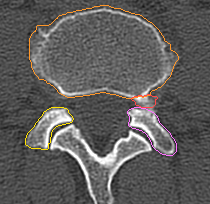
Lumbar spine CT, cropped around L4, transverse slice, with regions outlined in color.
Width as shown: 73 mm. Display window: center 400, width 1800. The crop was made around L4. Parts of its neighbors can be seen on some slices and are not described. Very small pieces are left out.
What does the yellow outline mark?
The right superior articular process of L4.
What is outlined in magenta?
The left superior articular process of L4.
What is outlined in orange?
The vertebral body of L4.
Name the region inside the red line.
The left pedicle of L4.